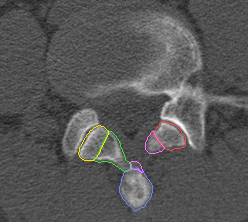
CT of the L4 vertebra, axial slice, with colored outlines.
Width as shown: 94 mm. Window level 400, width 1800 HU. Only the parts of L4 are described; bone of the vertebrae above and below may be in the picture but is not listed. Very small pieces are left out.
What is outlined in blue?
The spinous process of L4.
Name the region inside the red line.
The left inferior articular process of L4.
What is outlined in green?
The right lamina of L4.
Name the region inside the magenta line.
The left lamina of L4.
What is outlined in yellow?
The right inferior articular process of L4.